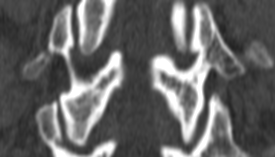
CT close-up of L4, coronal slice.
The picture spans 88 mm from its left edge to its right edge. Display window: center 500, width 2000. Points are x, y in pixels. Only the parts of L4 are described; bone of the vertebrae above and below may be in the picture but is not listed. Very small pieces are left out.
Findings: Parts of L4 on this slice: the left transverse process, both superior articular processes, both laminae with the pars regions and both inferior articular processes.
Left transverse process of L4: (254, 53).
Right superior articular process of L4: (61, 36).
The left superior articular process of L4 is at (204, 37).
Right lamina and pars region of L4: (97, 89).
The left lamina and pars region of L4 is at (177, 87).
Position of the right inferior articular process of L4: (78, 120).
The left inferior articular process of L4 is at (188, 120).